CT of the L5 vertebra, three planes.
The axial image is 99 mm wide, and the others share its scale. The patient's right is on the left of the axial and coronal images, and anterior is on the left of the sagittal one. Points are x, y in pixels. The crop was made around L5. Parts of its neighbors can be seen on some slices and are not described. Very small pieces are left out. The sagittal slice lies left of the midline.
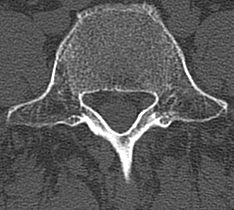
Image 1, axial, parts of L5: vertebral body of L5 at (126, 47); right pedicle of L5 at (58, 91); left pedicle of L5 at (180, 91); right transverse process of L5 at (28, 113); left transverse process of L5 at (202, 105); right lamina and pars region of L5 at (73, 113); left lamina and pars region of L5 at (161, 114); spinous process of L5 at (124, 152).
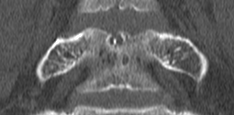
Image 2, coronal, parts of L5: vertebral body of L5 at (113, 56); right pedicle of L5 at (60, 57); left pedicle of L5 at (175, 54); right transverse process of L5 at (41, 72); left transverse process of L5 at (199, 64).
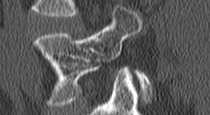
Image 3, sagittal, parts of L5: vertebral body of L5 at (64, 52); left pedicle of L5 at (92, 60); left superior articular process of L5 at (125, 22); left lamina and pars region of L5 at (111, 45); left inferior articular process of L5 at (146, 89).